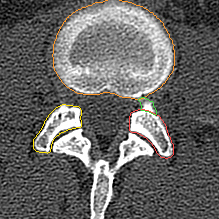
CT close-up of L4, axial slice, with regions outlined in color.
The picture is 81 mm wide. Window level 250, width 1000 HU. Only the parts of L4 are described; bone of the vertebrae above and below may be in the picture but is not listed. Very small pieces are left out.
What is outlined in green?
The left pedicle of L4.
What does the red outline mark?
The left superior articular process of L4.
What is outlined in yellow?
The right superior articular process of L4.
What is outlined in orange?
The vertebral body of L4.